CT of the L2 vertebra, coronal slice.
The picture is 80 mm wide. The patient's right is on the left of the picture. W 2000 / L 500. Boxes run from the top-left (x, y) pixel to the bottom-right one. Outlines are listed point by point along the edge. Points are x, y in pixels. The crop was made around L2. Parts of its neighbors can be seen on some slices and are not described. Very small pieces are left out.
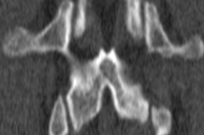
- Parts of L2 on this slice: both transverse processes, both superior articular processes, both laminae with the pars regions and both inferior articular processes.
Position of the right transverse process of L2: box (2, 27) to (42, 58).
Left transverse process of L2: box (172, 35) to (203, 60).
Position of the right superior articular process of L2: box (49, 0) to (75, 42).
The left superior articular process of L2 is at box (143, 0) to (163, 40).
The right lamina and pars region of L2 is at outline 48,25 57,41 71,40 71,54 79,62 91,60 100,47 107,50 107,89 103,96 102,110 82,126 76,102 70,96 66,96 70,75 67,59 56,52 44,54 38,52 41,32.
The left lamina and pars region of L2 appears in 2 pieces: box (107, 47) to (145, 120); box (145, 28) to (173, 58).
Right inferior articular process of L2: box (65, 96) to (82, 134).
The left inferior articular process of L2 is at box (134, 97) to (150, 125).